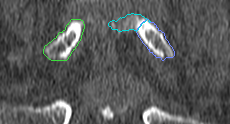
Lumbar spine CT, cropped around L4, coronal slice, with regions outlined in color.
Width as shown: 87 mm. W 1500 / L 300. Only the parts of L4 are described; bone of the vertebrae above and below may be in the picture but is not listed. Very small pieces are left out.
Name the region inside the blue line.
The left pedicle of L4.
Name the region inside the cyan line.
The vertebral body of L4.
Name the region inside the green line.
The right pedicle of L4.